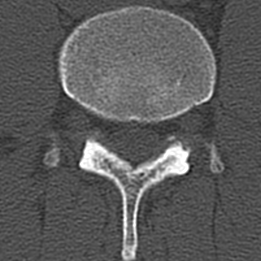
CT close-up of L4, axial slice.
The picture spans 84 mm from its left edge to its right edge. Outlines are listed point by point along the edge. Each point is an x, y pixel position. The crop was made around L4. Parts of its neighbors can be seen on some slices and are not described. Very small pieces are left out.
The slice cuts L4 through the vertebral body, both laminae and the spinous process.
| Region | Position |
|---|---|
| vertebral body of L4 | outline 132,4 178,13 206,35 219,64 209,104 163,123 116,124 64,96 54,68 62,39 92,14 |
| right lamina of L4 | outline 87,139 99,141 128,159 132,164 131,188 117,188 109,180 78,167 |
| left lamina of L4 | outline 172,136 183,138 192,147 189,172 150,188 132,188 132,167 151,159 |
| spinous process of L4 | outline 131,187 149,188 138,211 139,249 135,254 137,258 134,260 124,260 121,259 122,205 117,188 |